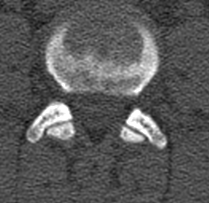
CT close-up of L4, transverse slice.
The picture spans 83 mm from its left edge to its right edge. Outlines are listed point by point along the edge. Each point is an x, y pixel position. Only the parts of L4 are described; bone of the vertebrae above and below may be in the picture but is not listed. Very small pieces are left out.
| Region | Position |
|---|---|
| vertebral body of L4 | outline 129,17 146,25 161,48 161,68 145,90 138,97 62,91 44,65 49,37 71,24 67,46 75,54 134,59 140,54 141,39 |
| right superior articular process of L4 | outline 56,100 65,103 71,109 73,117 69,121 55,124 36,143 30,143 27,140 28,126 47,105 |
| left superior articular process of L4 | outline 134,108 140,108 145,113 150,114 167,135 167,146 163,150 151,145 140,132 132,129 125,123 127,115 |
The slice cuts L4 through the vertebral body and both superior articular processes.